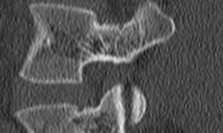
CT close-up of L4, sagittal slice.
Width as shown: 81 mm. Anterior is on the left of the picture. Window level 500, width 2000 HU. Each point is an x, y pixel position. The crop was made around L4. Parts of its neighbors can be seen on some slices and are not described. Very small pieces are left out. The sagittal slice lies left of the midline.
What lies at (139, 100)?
The left inferior articular process of L4.
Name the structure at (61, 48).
The vertebral body of L4.
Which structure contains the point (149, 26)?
The left superior articular process of L4.
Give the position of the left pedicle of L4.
(104, 50).
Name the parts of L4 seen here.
The vertebral body, the left pedicle, the left superior articular process, the left lamina and pars region and the left inferior articular process.